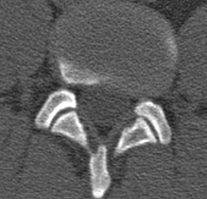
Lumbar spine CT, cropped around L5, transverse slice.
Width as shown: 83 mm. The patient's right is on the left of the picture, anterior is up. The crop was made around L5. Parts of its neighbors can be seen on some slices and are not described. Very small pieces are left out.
Parts of L5 on this slice: the vertebral body and both superior articular processes.